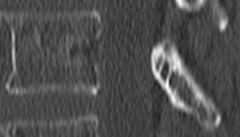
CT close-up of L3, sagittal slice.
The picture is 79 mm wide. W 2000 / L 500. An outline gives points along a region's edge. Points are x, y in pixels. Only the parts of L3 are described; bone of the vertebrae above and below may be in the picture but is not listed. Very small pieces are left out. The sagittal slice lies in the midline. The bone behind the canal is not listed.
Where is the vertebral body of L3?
Outline 95,7 105,22 101,94 7,94 11,38 0,12 66,16.
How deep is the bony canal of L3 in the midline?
The bony canal measures about 17 mm from front to back in the midline.